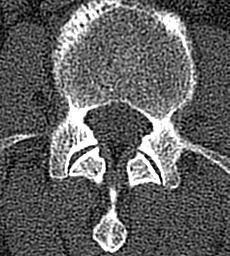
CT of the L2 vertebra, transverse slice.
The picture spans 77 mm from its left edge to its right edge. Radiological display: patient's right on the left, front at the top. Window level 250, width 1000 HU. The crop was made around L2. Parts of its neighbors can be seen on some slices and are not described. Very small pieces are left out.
Findings: Of L2, the slice shows both laminae, both inferior articular processes and the spinous process.